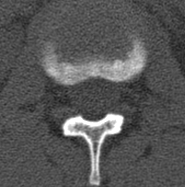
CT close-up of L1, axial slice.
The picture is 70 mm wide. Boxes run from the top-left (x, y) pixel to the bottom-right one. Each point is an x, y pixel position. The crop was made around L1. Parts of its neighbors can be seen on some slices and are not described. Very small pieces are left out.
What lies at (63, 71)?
The vertebral body of L1.
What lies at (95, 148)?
The spinous process of L1.
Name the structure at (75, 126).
The right lamina of L1.
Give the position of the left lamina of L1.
Box (95, 113) to (125, 143).